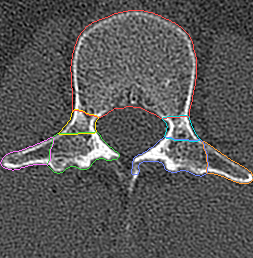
Lumbar spine CT, cropped around L2, transverse slice, with regions outlined in color.
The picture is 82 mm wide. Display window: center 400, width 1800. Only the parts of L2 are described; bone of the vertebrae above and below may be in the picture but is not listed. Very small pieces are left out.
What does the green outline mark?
The right lamina and pars region of L2.
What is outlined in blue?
The left lamina and pars region of L2.
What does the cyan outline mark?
The left pedicle of L2.
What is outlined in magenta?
The right transverse process of L2.
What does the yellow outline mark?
The right pedicle of L2.
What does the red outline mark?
The vertebral body of L2.
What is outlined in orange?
The left transverse process of L2.